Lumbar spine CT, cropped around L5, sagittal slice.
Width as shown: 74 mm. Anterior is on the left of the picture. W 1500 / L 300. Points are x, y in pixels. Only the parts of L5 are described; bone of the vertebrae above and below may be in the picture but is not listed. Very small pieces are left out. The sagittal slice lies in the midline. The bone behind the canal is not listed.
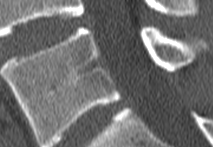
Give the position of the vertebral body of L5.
(55, 86).
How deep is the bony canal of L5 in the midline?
The bony canal measures about 16 mm from front to back in the midline.